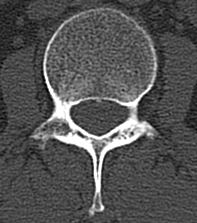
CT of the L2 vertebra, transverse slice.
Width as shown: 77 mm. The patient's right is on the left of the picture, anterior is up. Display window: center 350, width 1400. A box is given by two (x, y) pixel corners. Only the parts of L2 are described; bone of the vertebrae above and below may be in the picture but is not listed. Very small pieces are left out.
Vertebral body of L2: box (42, 6)-(159, 109).
Position of the right pedicle of L2: box (45, 104)-(72, 122).
Left pedicle of L2: box (126, 107)-(144, 122).
The right lamina and pars region of L2 is at box (33, 120)-(97, 152).
Left lamina and pars region of L2: box (97, 120)-(157, 153).
The spinous process of L2 is at box (87, 151)-(107, 216).
The slice cuts L2 through the vertebral body, both pedicles, both laminae with the pars regions and the spinous process. On this slice the right pedicle is about 7 mm wide.